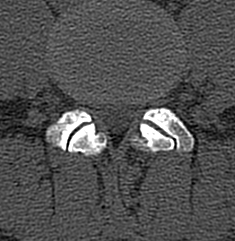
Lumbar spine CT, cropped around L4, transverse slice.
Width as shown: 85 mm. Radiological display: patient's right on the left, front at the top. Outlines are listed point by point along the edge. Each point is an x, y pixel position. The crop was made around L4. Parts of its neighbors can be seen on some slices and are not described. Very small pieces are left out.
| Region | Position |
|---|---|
| right lamina of L4 | outline (96, 131) (106, 135) (108, 139) (106, 149) (99, 155) (86, 157) (82, 152) (92, 144) |
| left lamina of L4 | outline (133, 136) (140, 137) (140, 139) (151, 147) (154, 152) (148, 152) (135, 148) (130, 142) (130, 138) |
| right inferior articular process of L4 | outline (89, 122) (95, 124) (96, 130) (92, 145) (82, 153) (69, 153) (67, 146) (72, 135) |
| left inferior articular process of L4 | outline (141, 123) (147, 123) (167, 137) (172, 138) (175, 143) (174, 150) (171, 152) (154, 152) (144, 143) (140, 134) |
The slice cuts L4 through both laminae and both inferior articular processes.